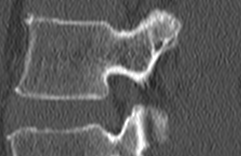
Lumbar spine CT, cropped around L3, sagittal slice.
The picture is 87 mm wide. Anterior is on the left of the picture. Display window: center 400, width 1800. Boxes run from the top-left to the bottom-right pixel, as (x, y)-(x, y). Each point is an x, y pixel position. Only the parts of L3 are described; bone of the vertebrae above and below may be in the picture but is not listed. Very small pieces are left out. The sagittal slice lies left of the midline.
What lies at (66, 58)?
The vertebral body of L3.
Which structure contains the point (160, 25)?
The left superior articular process of L3.
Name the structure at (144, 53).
The left lamina and pars region of L3.
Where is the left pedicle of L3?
Box (110, 30)-(132, 77).